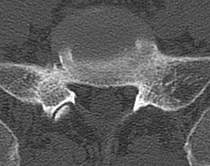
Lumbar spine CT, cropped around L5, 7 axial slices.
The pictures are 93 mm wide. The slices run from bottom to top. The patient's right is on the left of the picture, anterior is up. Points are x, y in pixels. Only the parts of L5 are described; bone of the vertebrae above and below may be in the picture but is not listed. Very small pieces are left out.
Image 1, axial, parts of L5: right inferior articular process of L5 at (60, 113).
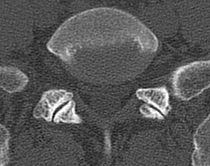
Image 2, axial, parts of L5: vertebral body of L5 at (106, 25); right lamina of L5 at (77, 119); right inferior articular process of L5 at (64, 115); left inferior articular process of L5 at (146, 111); spinous process of L5 at (108, 142).
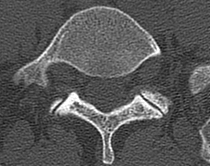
Image 3, axial, parts of L5: vertebral body of L5 at (100, 41); right pedicle of L5 at (45, 61); right transverse process of L5 at (24, 74); right lamina and pars region of L5 at (73, 104); left lamina of L5 at (123, 115); left inferior articular process of L5 at (152, 112); spinous process of L5 at (106, 132).
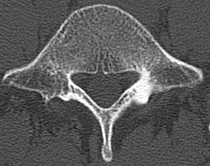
Image 4, axial, parts of L5: vertebral body of L5 at (96, 39); right pedicle of L5 at (45, 66); left pedicle of L5 at (159, 67); right transverse process of L5 at (24, 77); left transverse process of L5 at (185, 74); right lamina and pars region of L5 at (66, 89); left lamina and pars region of L5 at (140, 92); spinous process of L5 at (106, 154).
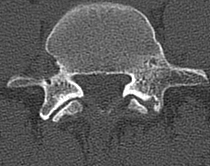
Image 5, axial, parts of L5: vertebral body of L5 at (107, 37); right pedicle of L5 at (61, 75); left pedicle of L5 at (156, 68); right transverse process of L5 at (18, 82); left transverse process of L5 at (176, 76); right superior articular process of L5 at (60, 95); right lamina and pars region of L5 at (46, 89); left lamina and pars region of L5 at (145, 89).
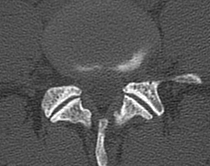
Image 6, axial, parts of L5: vertebral body of L5 at (136, 60); left transverse process of L5 at (188, 78); right superior articular process of L5 at (55, 96); left superior articular process of L5 at (148, 93).
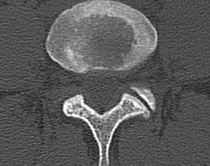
Image 7, axial, parts of L5: left superior articular process of L5 at (144, 93).
Summary: Midline anteroposterior diameter of the bony canal: about 14 mm. The vertebral body measures about 56 mm across at its waist and 31 mm from front to back.